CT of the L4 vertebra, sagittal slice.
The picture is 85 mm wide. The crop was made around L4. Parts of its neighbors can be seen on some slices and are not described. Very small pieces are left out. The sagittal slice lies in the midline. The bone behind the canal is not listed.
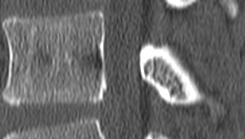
Of L4, the slice shows the vertebral body. Body height: about 32 mm anterior, 28 mm central, 32 mm posterior.